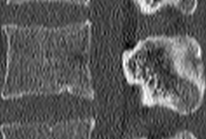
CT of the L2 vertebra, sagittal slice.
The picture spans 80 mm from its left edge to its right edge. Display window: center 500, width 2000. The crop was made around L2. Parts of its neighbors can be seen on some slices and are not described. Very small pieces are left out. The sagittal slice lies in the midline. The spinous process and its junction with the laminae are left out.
Findings: The slice cuts L2 through the vertebral body. Midline anteroposterior diameter of the bony canal: about 12 mm.